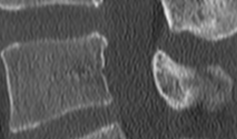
Lumbar spine CT, cropped around L5, sagittal slice.
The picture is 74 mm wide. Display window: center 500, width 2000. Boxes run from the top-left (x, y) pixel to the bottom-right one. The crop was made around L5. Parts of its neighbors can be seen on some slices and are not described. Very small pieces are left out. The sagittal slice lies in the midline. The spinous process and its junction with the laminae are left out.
The vertebral body of L5 is at box (0, 30) to (114, 133).
Of L5, the slice shows the vertebral body. The bony canal measures about 14 mm from front to back in the midline.